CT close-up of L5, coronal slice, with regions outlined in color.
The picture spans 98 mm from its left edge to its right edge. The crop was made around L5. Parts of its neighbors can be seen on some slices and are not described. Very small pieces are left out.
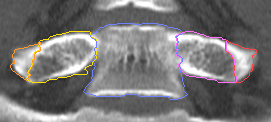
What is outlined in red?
The left transverse process of L5.
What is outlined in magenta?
The left pedicle of L5.
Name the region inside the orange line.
The right transverse process of L5.
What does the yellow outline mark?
The right pedicle of L5.
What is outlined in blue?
The vertebral body of L5.